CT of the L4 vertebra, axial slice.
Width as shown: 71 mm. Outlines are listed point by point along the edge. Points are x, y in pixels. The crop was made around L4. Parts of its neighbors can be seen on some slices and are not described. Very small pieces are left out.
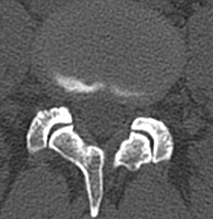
Parts of L4 on this slice: both laminae, both inferior articular processes and the spinous process.
Position of the right lamina of L4: outline 75,132 86,144 101,148 98,168 80,170 62,157.
The left lamina of L4 appears in 2 pieces: outline 101,149 104,150 106,155 106,161 107,162 107,165 104,168 99,168 99,159; outline 128,138 142,164 137,171 112,165 120,143.
Position of the right inferior articular process of L4: outline 71,124 75,132 69,145 61,154 54,152 48,146 50,135 57,128.
Position of the left inferior articular process of L4: outline 131,131 146,135 151,141 152,162 149,165 142,165 129,143 128,136.
Position of the spinous process of L4: outline 99,167 106,170 104,174 105,194 99,215 93,218 88,210 81,169.